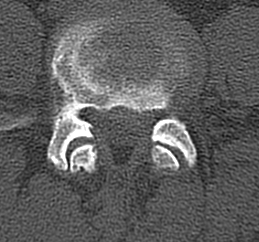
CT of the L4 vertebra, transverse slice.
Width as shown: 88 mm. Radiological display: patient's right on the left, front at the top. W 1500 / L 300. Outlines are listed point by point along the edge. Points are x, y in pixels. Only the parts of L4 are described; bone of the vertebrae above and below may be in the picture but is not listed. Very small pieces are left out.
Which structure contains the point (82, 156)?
The right inferior articular process of L4.
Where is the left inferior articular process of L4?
Outline (157, 144) (170, 149) (178, 158) (180, 167) (176, 171) (160, 168) (153, 162) (151, 150).